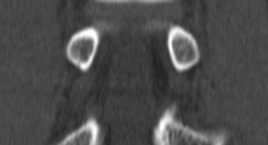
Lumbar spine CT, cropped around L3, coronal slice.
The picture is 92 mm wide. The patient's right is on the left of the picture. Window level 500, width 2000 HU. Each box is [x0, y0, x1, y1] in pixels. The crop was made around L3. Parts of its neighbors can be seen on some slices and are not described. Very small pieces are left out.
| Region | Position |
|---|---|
| right pedicle of L3 | box [65, 25, 103, 72] |
| left pedicle of L3 | box [166, 24, 201, 72] |
Parts of L3 on this slice: both pedicles. On this slice the right pedicle is about 11 mm wide and the left pedicle about 11 mm. The interpedicular distance on this slice is about 24 mm.